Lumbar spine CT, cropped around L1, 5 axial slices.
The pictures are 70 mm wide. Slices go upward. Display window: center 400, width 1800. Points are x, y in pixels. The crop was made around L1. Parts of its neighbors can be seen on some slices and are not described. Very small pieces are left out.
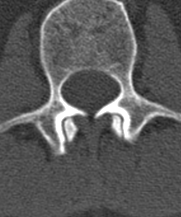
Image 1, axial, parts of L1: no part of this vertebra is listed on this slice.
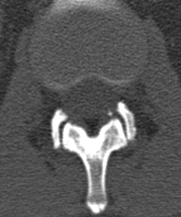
Image 2, axial, parts of L1: right lamina of L1 at (82, 144); left lamina of L1 at (105, 142); right inferior articular process of L1 at (67, 131); left inferior articular process of L1 at (116, 125); spinous process of L1 at (96, 169).
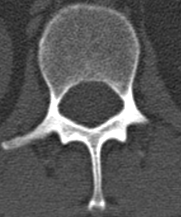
Image 3, axial, parts of L1: vertebral body of L1 at (82, 43); right pedicle of L1 at (53, 111); left pedicle of L1 at (129, 104); right transverse process of L1 at (19, 141); right lamina and pars region of L1 at (67, 130); left lamina and pars region of L1 at (115, 127); spinous process of L1 at (97, 201).
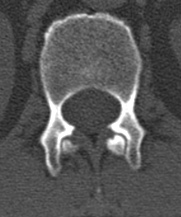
Image 4, axial, parts of L1: vertebral body of L1 at (81, 51); right pedicle of L1 at (55, 106); left pedicle of L1 at (127, 105); right superior articular process of L1 at (52, 145); left superior articular process of L1 at (122, 125); right lamina and pars region of L1 at (70, 127); left lamina and pars region of L1 at (132, 117).
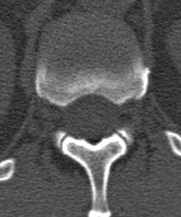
Image 5, axial, parts of L1: left superior articular process of L1 at (123, 131).
Widths on image 3: right pedicle about 4 mm, left pedicle about 5 mm. On image 3 the pedicles lie about 23 mm apart. The bony canal measures about 18 mm from front to back in the midline.